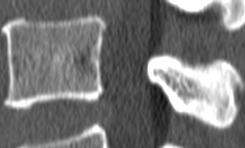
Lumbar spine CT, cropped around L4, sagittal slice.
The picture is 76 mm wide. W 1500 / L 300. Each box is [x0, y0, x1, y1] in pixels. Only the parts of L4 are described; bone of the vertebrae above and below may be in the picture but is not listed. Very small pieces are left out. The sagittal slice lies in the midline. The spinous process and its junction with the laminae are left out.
Of L4, the slice shows the vertebral body. The body is about 30 mm high at the front, 24 mm centrally and 28 mm at the back.
{"vertebral body of L4": "box [1, 15, 107, 112]"}